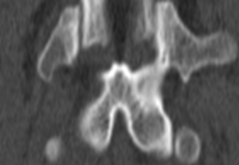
CT of the L2 vertebra, coronal slice.
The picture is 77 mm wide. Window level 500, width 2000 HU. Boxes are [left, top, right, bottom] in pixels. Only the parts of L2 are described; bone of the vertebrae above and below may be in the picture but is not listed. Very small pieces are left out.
The left transverse process of L2 is at box [194, 31, 238, 67].
The right superior articular process of L2 is at box [47, 5, 81, 56].
Position of the left superior articular process of L2: box [153, 0, 197, 64].
Right lamina and pars region of L2, in 2 parts: box [35, 41, 79, 84]; box [78, 61, 119, 152].
Position of the left lamina and pars region of L2: box [119, 51, 201, 152].
Right inferior articular process of L2: box [76, 121, 88, 143].
Left inferior articular process of L2: box [150, 116, 174, 158].
- Of L2, the slice shows the left transverse process, both superior articular processes, both laminae with the pars regions and both inferior articular processes.